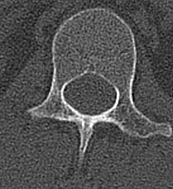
CT of the L1 vertebra, three planes.
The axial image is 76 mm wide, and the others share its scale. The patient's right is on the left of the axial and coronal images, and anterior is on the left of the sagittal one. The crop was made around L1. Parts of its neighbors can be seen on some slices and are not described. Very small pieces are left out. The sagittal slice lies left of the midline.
Image 1, axial, parts of L1: the vertebral body, both pedicles, the left transverse process, both laminae with the pars regions and the spinous process.
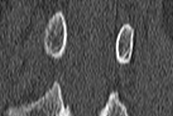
Image 2, coronal, parts of L1: both pedicles and the right lamina and pars region.
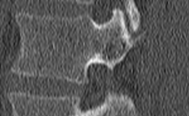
Image 3, sagittal, parts of L1: the vertebral body, the left pedicle, the left superior articular process and the left lamina and pars region.
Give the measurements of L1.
Widths on image 1: right pedicle about 7 mm, left pedicle about 8 mm. The interpedicular distance on image 1 is about 22 mm. The bony canal measures about 15 mm from front to back in the midline.